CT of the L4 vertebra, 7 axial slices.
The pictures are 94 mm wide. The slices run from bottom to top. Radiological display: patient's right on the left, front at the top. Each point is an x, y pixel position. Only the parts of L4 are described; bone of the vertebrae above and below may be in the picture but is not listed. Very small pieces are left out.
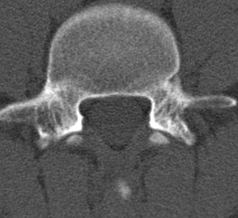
Image 1, axial, parts of L4: right inferior articular process of L4 at (74, 139); left inferior articular process of L4 at (156, 138); spinous process of L4 at (123, 189).
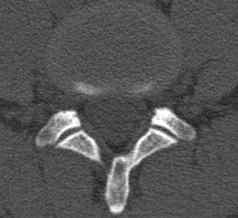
Image 2, axial, parts of L4: right lamina of L4 at (90, 149); left lamina of L4 at (143, 148); right inferior articular process of L4 at (72, 142); left inferior articular process of L4 at (159, 138); spinous process of L4 at (117, 187).
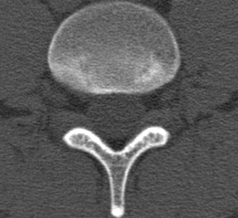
Image 3, axial, parts of L4: vertebral body of L4 at (111, 47); right lamina of L4 at (80, 138); left lamina of L4 at (149, 137); spinous process of L4 at (117, 172).
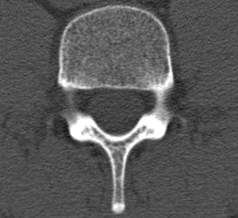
Image 4, axial, parts of L4: vertebral body of L4 at (118, 46); right pedicle of L4 at (68, 92); left pedicle of L4 at (162, 96); right lamina and pars region of L4 at (82, 127); left lamina and pars region of L4 at (151, 126); spinous process of L4 at (118, 163).
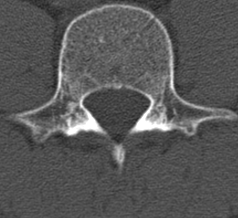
Image 5, axial, parts of L4: vertebral body of L4 at (115, 45); right pedicle of L4 at (65, 98); left pedicle of L4 at (163, 99); right transverse process of L4 at (34, 118); left transverse process of L4 at (201, 113); right lamina and pars region of L4 at (70, 124); left lamina and pars region of L4 at (163, 122); spinous process of L4 at (118, 155).
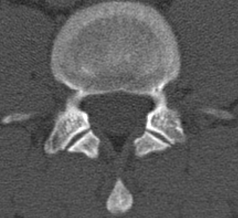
Image 6, axial, parts of L4: vertebral body of L4 at (116, 46); right pedicle of L4 at (73, 102); left pedicle of L4 at (160, 100); right transverse process of L4 at (15, 117); left transverse process of L4 at (213, 112); right superior articular process of L4 at (68, 126); left superior articular process of L4 at (159, 121); left lamina and pars region of L4 at (177, 116).
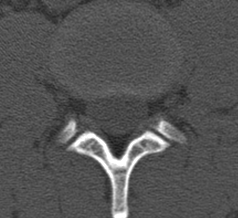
Image 7, axial, parts of L4: right superior articular process of L4 at (69, 131); left superior articular process of L4 at (163, 127).
Summary: On image 5 the right pedicle is about 12 mm wide and the left pedicle about 12 mm. On image 5 the pedicles lie about 24 mm apart. Midline anteroposterior diameter of the bony canal: about 18 mm. The body is about 46 mm wide and 34 mm deep at mid-height.